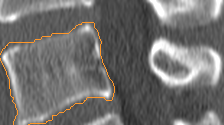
Lumbar spine CT, cropped around L5, sagittal slice, with colored outlines.
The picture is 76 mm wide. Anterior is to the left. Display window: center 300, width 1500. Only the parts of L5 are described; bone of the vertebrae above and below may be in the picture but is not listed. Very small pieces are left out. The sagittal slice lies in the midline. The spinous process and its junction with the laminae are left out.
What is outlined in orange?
The vertebral body of L5.